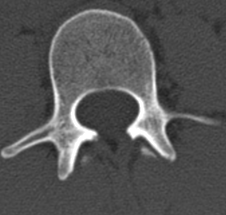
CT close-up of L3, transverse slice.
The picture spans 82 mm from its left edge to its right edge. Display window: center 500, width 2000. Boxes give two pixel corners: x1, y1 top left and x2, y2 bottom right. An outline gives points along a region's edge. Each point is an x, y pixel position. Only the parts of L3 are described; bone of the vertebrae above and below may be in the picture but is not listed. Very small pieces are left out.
Parts of L3 on this slice: the vertebral body, both pedicles, both transverse processes, both superior articular processes and both laminae with the pars regions. On this slice the right pedicle is about 9 mm wide and the left pedicle about 8 mm. On this slice the pedicles lie about 22 mm apart.
{"vertebral body of L3": "box x1=48 y1=8 x2=157 y2=100", "right pedicle of L3": "box x1=52 y1=99 x2=82 y2=119", "left pedicle of L3": "box x1=131 y1=87 x2=164 y2=113", "right transverse process of L3": "outline 49,121 49,132 44,142 34,145 14,157 1,157 1,150 4,147", "left transverse process of L3": "box x1=176 y1=114 x2=219 y2=126", "right superior articular process of L3": "box x1=44 y1=123 x2=90 y2=180", "left superior articular process of L3": "box x1=137 y1=121 x2=177 y2=161", "right lamina and pars region of L3": "box x1=49 y1=118 x2=80 y2=134; box x1=88 y1=127 x2=99 y2=141", "left lamina and pars region of L3": "box x1=126 y1=110 x2=173 y2=143"}